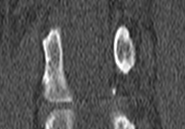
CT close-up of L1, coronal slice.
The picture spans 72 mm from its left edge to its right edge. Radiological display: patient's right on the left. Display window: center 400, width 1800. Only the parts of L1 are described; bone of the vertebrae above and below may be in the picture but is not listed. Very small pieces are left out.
Of L1, the slice shows the vertebral body and both pedicles. Widths on this slice: right pedicle about 7 mm, left pedicle about 9 mm. On this slice the pedicles lie about 22 mm apart.